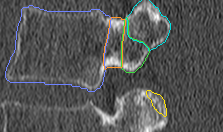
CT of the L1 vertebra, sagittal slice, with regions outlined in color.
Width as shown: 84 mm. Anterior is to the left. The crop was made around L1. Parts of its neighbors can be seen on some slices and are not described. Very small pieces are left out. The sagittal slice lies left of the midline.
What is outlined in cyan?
The left superior articular process of L1.
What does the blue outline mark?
The vertebral body of L1.
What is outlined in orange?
The left pedicle of L1.
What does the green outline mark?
The left lamina and pars region of L1.
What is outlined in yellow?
The left inferior articular process of L1.